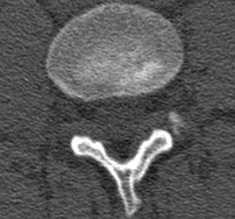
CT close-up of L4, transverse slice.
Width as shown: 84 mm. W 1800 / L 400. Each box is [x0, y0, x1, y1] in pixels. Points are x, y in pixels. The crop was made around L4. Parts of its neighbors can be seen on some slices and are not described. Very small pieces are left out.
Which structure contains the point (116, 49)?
The vertebral body of L4.
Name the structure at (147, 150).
The left lamina of L4.
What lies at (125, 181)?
The spinous process of L4.
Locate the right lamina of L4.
Box [68, 132, 126, 177].